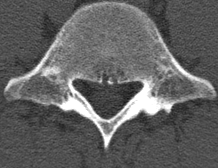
Lumbar spine CT, cropped around L5, three planes.
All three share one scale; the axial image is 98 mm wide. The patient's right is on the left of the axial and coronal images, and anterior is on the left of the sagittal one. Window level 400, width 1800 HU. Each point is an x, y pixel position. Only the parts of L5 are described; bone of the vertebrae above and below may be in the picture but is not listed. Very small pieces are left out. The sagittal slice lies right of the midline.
Image 1, axial, parts of L5: vertebral body of L5 at (112, 42); right pedicle of L5 at (46, 77); left pedicle of L5 at (173, 77); right transverse process of L5 at (17, 89); left transverse process of L5 at (196, 87); right lamina and pars region of L5 at (68, 101); left lamina and pars region of L5 at (151, 102); spinous process of L5 at (106, 135).
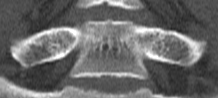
Image 2, coronal, parts of L5: vertebral body of L5 at (114, 48); right pedicle of L5 at (51, 44); left pedicle of L5 at (163, 45); right transverse process of L5 at (18, 46); left transverse process of L5 at (195, 48).
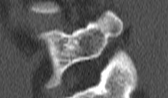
Image 3, sagittal, parts of L5: vertebral body of L5 at (53, 42); right pedicle of L5 at (77, 47); right superior articular process of L5 at (109, 24); right lamina and pars region of L5 at (99, 43).
The bony canal measures about 14 mm from front to back in the midline.